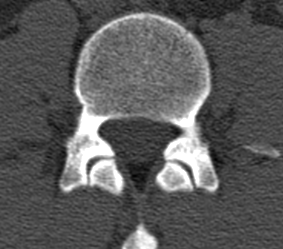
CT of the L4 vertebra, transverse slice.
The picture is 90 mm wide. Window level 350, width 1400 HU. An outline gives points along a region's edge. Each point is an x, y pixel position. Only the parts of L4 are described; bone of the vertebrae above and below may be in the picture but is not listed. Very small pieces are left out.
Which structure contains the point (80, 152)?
The right superior articular process of L4.
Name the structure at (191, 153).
The left superior articular process of L4.
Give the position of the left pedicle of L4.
Outline 195,115 198,115 196,118 199,124 198,133 189,135 182,133 172,123.
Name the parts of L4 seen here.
The vertebral body, both pedicles, the left transverse process, both superior articular processes and both laminae with the pars regions.